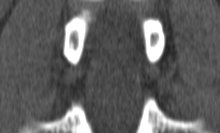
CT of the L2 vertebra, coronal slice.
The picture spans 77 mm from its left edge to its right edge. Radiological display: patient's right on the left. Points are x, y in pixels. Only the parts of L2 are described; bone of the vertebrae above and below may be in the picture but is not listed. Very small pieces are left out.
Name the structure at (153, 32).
The left pedicle of L2.
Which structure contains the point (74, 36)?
The right pedicle of L2.
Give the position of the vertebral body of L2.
(85, 17).
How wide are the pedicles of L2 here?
On this slice the right pedicle is about 8 mm wide and the left pedicle about 8 mm.